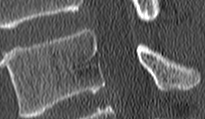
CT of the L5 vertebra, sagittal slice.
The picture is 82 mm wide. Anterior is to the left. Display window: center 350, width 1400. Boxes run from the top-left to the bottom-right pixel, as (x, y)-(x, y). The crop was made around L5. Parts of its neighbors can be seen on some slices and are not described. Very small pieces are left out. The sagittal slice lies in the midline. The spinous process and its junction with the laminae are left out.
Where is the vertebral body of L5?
Box (0, 28)-(109, 118).
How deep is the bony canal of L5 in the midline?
Midline anteroposterior diameter of the bony canal: about 15 mm.